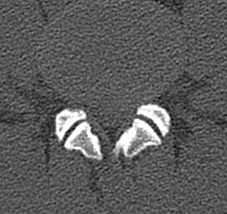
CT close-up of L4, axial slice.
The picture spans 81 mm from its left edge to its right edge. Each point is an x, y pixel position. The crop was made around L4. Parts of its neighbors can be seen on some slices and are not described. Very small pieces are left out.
Findings: Parts of L4 on this slice: both laminae and both inferior articular processes.
The right lamina of L4 is at (91, 149).
The left lamina of L4 is at (129, 144).
Position of the right inferior articular process of L4: (77, 137).
The left inferior articular process of L4 is at (149, 137).